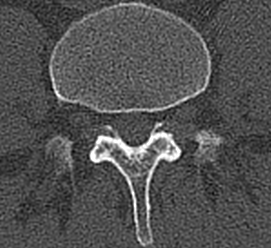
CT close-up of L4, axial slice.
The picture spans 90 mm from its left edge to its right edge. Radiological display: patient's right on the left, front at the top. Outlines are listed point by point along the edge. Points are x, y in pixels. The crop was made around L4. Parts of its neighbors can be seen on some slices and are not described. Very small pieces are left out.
Findings: Of L4, the slice shows the vertebral body, both laminae and the spinous process.
The vertebral body of L4 is at outline (119, 0) (174, 11) (204, 34) (213, 56) (208, 92) (152, 115) (98, 115) (55, 100) (48, 80) (53, 44) (86, 11).
The right lamina of L4 is at outline (116, 132) (126, 143) (136, 147) (138, 170) (118, 171) (109, 163) (94, 165) (89, 161) (89, 150) (96, 136) (98, 134) (111, 136).
The left lamina of L4 is at outline (156, 125) (174, 133) (182, 147) (182, 156) (174, 163) (161, 162) (154, 171) (140, 171) (136, 147) (147, 140).
The spinous process of L4 is at outline (136, 170) (154, 171) (151, 184) (151, 226) (154, 243) (145, 247) (134, 236) (132, 203) (127, 185) (119, 172).